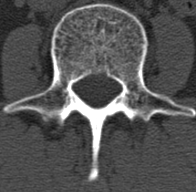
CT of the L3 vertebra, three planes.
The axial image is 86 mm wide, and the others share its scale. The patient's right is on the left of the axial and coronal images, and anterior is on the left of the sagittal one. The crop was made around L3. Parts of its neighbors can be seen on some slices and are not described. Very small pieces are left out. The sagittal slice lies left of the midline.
Image 1, axial, parts of L3: the vertebral body, both pedicles, both transverse processes, both laminae with the pars regions and the spinous process.
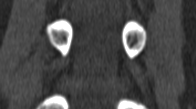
Image 2, coronal, parts of L3: both pedicles.
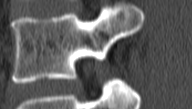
Image 3, sagittal, parts of L3: the vertebral body, the left pedicle, the left superior articular process and the left lamina and pars region.
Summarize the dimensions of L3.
Summary: Widths on image 1: right pedicle about 9 mm, left pedicle about 10 mm. On image 1 the pedicles lie about 21 mm apart. Midline anteroposterior diameter of the bony canal: about 14 mm.